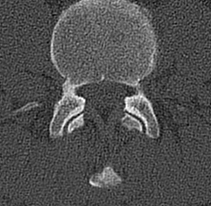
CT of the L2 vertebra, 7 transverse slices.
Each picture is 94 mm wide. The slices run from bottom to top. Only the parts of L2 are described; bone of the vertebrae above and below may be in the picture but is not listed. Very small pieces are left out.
Image 1, axial, parts of L2: both inferior articular processes and the spinous process.
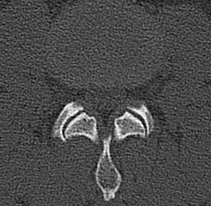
Image 2, axial, parts of L2: both laminae, both inferior articular processes and the spinous process.
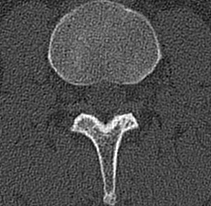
Image 3, axial, parts of L2: the vertebral body, both laminae and the spinous process.
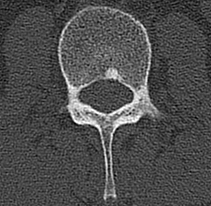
Image 4, axial, parts of L2: the vertebral body, both pedicles, both laminae with the pars regions and the spinous process.
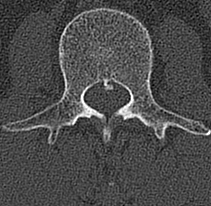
Image 5, axial, parts of L2: the vertebral body, both pedicles, both transverse processes, both laminae with the pars regions and the spinous process.
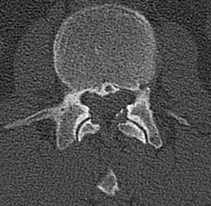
Image 6, axial, parts of L2: the vertebral body, both pedicles, both transverse processes, both superior articular processes and both laminae with the pars regions.
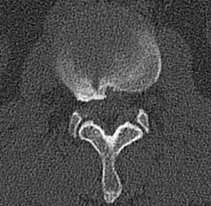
Image 7, axial, parts of L2: both superior articular processes.
On image 5 the right pedicle is about 10 mm wide and the left pedicle about 10 mm. On image 5 the pedicles lie about 20 mm apart. The bony canal measures about 10 mm from front to back in the midline. The body is about 42 mm wide and 32 mm deep at mid-height.